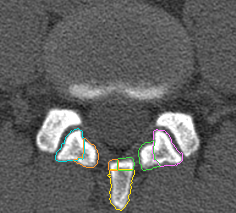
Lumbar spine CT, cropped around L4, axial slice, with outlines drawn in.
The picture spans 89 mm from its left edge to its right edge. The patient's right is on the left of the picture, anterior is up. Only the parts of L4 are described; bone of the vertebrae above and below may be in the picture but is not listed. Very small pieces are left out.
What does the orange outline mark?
The right lamina of L4.
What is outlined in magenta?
The left inferior articular process of L4.
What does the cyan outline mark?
The right inferior articular process of L4.
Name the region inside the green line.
The left lamina of L4.
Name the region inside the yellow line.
The spinous process of L4.